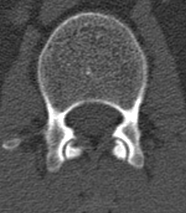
Lumbar spine CT, cropped around L2, axial slice.
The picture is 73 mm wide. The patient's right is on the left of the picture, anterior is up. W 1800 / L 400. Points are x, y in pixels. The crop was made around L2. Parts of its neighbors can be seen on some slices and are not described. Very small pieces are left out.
The slice cuts L2 through the vertebral body, both pedicles, the right transverse process, both superior articular processes and both laminae with the pars regions.
{"vertebral body of L2": "(89, 58)", "right pedicle of L2": "(53, 113)", "left pedicle of L2": "(133, 111)", "right transverse process of L2": "(10, 144)", "right superior articular process of L2": "(56, 140)", "left superior articular process of L2": "(136, 158)", "right lamina and pars region of L2": "(50, 124)", "left lamina and pars region of L2": "(132, 124)"}